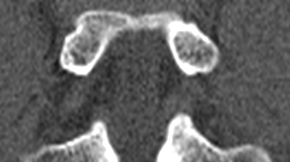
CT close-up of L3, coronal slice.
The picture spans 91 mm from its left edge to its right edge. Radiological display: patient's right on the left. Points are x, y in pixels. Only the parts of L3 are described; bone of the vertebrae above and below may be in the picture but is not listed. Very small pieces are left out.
The vertebral body of L3 is at (97, 23).
Right pedicle of L3: (78, 55).
The left pedicle of L3 is at (194, 52).
Findings: Parts of L3 on this slice: the vertebral body and both pedicles. The interpedicular distance on this slice is about 22 mm.